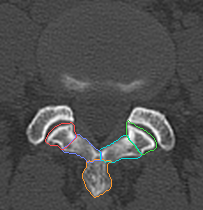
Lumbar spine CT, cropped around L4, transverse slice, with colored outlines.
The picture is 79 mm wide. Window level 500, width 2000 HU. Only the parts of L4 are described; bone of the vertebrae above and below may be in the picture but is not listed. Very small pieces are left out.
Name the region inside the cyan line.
The left lamina of L4.
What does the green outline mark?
The left inferior articular process of L4.
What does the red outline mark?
The right inferior articular process of L4.
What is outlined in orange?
The spinous process of L4.
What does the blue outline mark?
The right lamina of L4.